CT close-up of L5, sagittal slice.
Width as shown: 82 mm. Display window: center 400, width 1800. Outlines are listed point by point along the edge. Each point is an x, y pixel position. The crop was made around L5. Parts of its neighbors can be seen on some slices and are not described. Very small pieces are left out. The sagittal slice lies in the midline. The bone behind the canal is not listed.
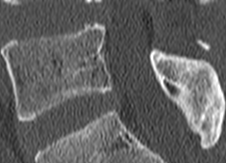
The slice cuts L5 through the vertebral body. Body height: about 30 mm anterior, 24 mm central, 26 mm posterior. The bony canal measures about 16 mm from front to back in the midline.
{"vertebral body of L5": "outline 94,21 108,27 101,56 114,83 111,93 86,93 37,115 35,121 16,121 14,91 0,46 13,38 50,38 78,32 82,24"}